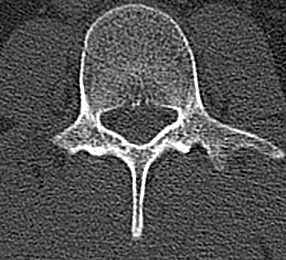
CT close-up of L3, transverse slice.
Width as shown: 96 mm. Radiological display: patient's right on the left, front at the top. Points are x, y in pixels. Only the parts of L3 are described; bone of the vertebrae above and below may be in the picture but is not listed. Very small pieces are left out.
Parts of L3 on this slice: the vertebral body, both pedicles, the left transverse process, both laminae with the pars regions and the spinous process. Width of the right pedicle on this slice: about 8 mm.
The vertebral body of L3 is at (133, 55).
Right pedicle of L3: (85, 119).
Position of the left pedicle of L3: (197, 114).
Position of the left transverse process of L3: (233, 138).
The right lamina and pars region of L3 is at (96, 142).
The left lamina and pars region of L3 is at (182, 137).
Spinous process of L3: (139, 179).